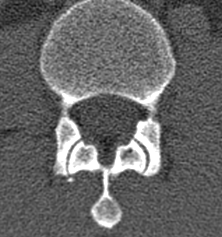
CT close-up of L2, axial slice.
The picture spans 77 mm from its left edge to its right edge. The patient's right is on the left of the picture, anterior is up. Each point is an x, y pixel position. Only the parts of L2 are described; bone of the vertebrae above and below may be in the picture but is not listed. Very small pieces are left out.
Of L2, the slice shows both laminae, both inferior articular processes and the spinous process.
Right lamina of L2: (90, 162).
Position of the left lamina of L2: (121, 163).
Position of the right inferior articular process of L2: (74, 159).
Position of the left inferior articular process of L2: (138, 156).
Position of the spinous process of L2: (106, 212).